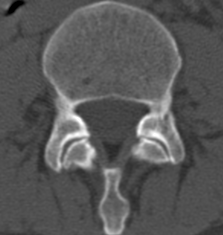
Lumbar spine CT, cropped around L4, transverse slice.
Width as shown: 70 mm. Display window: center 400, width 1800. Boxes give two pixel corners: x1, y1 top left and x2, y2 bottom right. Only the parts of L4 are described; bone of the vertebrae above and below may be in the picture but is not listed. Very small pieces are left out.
Parts of L4 on this slice: the vertebral body, both pedicles and both superior articular processes. On this slice the right pedicle is about 7 mm wide and the left pedicle about 8 mm.
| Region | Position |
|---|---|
| vertebral body of L4 | box x1=41 y1=0 x2=183 y2=104 |
| right pedicle of L4 | box x1=54 y1=94 x2=80 y2=121 |
| left pedicle of L4 | box x1=145 y1=95 x2=174 y2=117 |
| right superior articular process of L4 | box x1=44 y1=116 x2=90 y2=171 |
| left superior articular process of L4 | box x1=136 y1=115 x2=186 y2=165 |